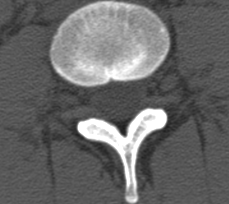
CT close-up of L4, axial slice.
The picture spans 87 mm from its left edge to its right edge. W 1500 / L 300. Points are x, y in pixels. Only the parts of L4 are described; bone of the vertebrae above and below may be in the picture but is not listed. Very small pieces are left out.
Vertebral body of L4: (104, 41).
Right lamina of L4: (93, 129).
Position of the left lamina of L4: (148, 120).
Spinous process of L4: (128, 159).
The slice cuts L4 through the vertebral body, both laminae and the spinous process.